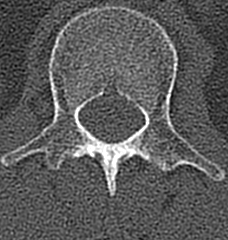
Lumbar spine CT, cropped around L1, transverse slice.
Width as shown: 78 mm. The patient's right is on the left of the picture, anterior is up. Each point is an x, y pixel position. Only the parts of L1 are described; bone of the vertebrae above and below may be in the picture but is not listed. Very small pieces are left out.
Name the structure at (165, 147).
The left lamina and pars region of L1.
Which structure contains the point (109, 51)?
The vertebral body of L1.
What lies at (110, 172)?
The spinous process of L1.
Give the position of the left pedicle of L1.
(161, 120).
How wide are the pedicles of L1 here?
On this slice the right pedicle is about 9 mm wide and the left pedicle about 9 mm.